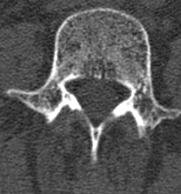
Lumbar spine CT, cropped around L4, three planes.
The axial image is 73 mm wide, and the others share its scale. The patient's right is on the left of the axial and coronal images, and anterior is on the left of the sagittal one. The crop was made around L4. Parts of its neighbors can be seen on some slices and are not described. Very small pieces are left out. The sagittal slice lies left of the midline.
Image 1, axial, parts of L4: the vertebral body, both pedicles, both transverse processes, the left superior articular process, both laminae with the pars regions and the spinous process.
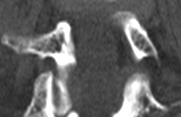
Image 2, coronal, parts of L4: the vertebral body, both pedicles, the right transverse process, the right superior articular process, the right lamina and pars region and the right inferior articular process.
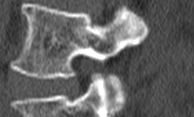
Image 3, sagittal, parts of L4: the vertebral body, the left pedicle, the left superior articular process and the left lamina and pars region.
On image 1 the right pedicle is about 8 mm wide and the left pedicle about 9 mm. On image 1 the pedicles lie about 24 mm apart. The bony canal measures about 17 mm from front to back in the midline.